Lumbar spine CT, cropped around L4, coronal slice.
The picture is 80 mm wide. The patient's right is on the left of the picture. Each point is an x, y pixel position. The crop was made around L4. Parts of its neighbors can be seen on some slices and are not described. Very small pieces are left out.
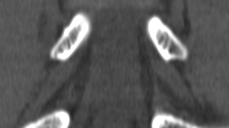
Parts of L4 on this slice: both pedicles. The interpedicular distance on this slice is about 22 mm.
{"right pedicle of L4": "(75, 33)", "left pedicle of L4": "(170, 48)"}